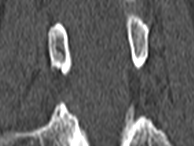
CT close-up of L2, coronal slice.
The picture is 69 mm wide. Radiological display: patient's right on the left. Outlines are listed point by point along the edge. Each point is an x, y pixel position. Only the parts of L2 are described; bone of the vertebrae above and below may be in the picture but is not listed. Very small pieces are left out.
Vertebral body of L2: outline 126,13 134,13 144,20 149,28 141,24 136,30 131,30 127,33.
Position of the right pedicle of L2: outline 58,21 66,27 69,37 72,63 66,74 51,67 48,56 48,30.
Position of the left pedicle of L2: outline 140,24 150,29 150,37 148,58 144,66 136,69 130,57 128,32 135,30.
The slice cuts L2 through the vertebral body and both pedicles. On this slice the pedicles lie about 21 mm apart.